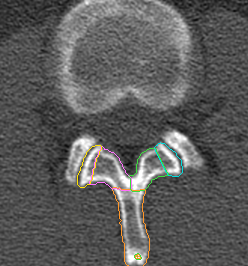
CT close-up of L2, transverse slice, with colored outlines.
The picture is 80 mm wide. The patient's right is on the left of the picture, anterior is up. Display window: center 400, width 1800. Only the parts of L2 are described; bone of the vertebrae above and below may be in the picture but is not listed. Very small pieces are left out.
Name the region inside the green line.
The left lamina of L2.
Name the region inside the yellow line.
The right inferior articular process of L2.
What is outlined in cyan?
The left inferior articular process of L2.
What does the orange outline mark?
The spinous process of L2.
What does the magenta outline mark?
The right lamina of L2.